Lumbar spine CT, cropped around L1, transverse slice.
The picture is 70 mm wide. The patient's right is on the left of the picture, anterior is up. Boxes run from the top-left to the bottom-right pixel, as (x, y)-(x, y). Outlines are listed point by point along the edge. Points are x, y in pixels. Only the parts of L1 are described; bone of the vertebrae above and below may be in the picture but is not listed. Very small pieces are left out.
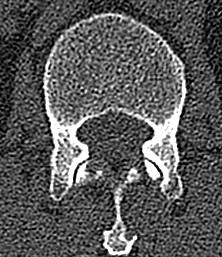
Of L1, the slice shows the vertebral body, both pedicles, both superior articular processes and the right lamina and pars region.
Position of the vertebral body of L1: box (43, 12)-(186, 127).
The right pedicle of L1 is at box (50, 124)-(80, 142).
Left pedicle of L1: box (148, 121)-(179, 138).
Right superior articular process of L1: box (48, 140)-(89, 201).
Position of the left superior articular process of L1: box (142, 137)-(184, 201).
The right lamina and pars region of L1 is at outline (76, 138) (78, 140) (70, 143) (57, 156) (51, 166) (50, 155) (54, 142).